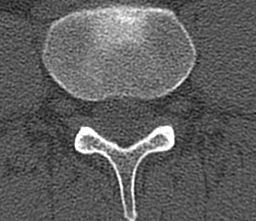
Lumbar spine CT, cropped around L4, axial slice.
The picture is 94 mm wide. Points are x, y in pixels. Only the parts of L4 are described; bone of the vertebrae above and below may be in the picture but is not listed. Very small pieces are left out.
- Parts of L4 on this slice: the vertebral body, both laminae and the spinous process.
The vertebral body of L4 is at (144, 51).
The right lamina of L4 is at (88, 141).
The left lamina of L4 is at (162, 138).
Spinous process of L4: (125, 170).